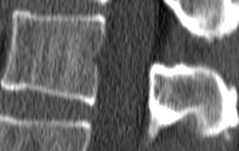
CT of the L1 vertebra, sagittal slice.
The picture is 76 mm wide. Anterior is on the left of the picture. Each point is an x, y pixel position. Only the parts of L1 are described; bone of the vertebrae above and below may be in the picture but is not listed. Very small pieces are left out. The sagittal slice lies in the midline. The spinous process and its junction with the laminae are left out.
Vertebral body of L1: (55, 54).
- Parts of L1 on this slice: the vertebral body.
- Body height: about 26 mm anterior, 26 mm central, 30 mm posterior.
- The bony canal measures about 16 mm from front to back in the midline.